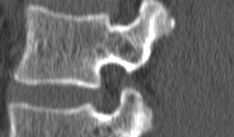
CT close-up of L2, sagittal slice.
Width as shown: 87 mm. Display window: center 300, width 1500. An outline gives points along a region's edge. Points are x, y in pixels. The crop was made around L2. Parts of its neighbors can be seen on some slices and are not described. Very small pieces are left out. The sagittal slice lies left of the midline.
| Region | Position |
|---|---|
| vertebral body of L2 | outline 29,4 69,15 110,16 114,24 100,90 24,85 12,78 26,45 |
| left pedicle of L2 | outline 116,23 123,23 126,26 124,66 116,64 108,64 105,66 106,45 111,29 |
| left superior articular process of L2 | outline 142,0 162,2 175,18 174,29 168,34 165,32 153,44 141,42 130,27 |
| left lamina and pars region of L2 | outline 130,24 134,34 142,42 151,42 153,44 148,63 133,72 126,72 124,68 126,26 |
The slice cuts L2 through the vertebral body, the left pedicle, the left superior articular process and the left lamina and pars region.